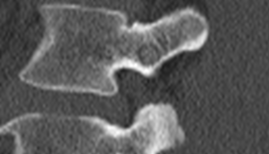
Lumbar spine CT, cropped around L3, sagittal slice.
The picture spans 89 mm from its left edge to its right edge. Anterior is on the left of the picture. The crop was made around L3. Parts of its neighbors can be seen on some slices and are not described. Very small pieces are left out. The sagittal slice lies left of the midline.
- Of L3, the slice shows the vertebral body, the left pedicle, the left superior articular process and the left lamina and pars region.